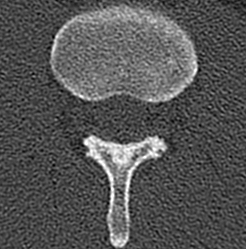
CT of the L2 vertebra, axial slice.
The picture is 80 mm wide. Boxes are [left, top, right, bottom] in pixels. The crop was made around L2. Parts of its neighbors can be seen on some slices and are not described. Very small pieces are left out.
- Of L2, the slice shows the vertebral body, both laminae and the spinous process.
Position of the vertebral body of L2: box [49, 4, 197, 104].
The right lamina of L2 is at box [82, 134, 121, 177].
Left lamina of L2: box [120, 135, 168, 177].
Position of the spinous process of L2: box [105, 176, 133, 248].